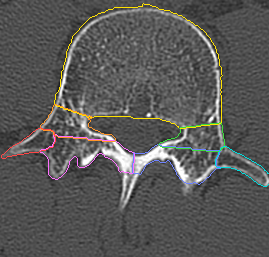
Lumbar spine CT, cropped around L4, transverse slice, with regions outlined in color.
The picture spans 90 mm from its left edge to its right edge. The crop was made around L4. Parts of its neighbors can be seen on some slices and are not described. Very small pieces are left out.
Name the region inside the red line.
The right transverse process of L4.
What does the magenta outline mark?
The right lamina and pars region of L4.
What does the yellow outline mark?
The vertebral body of L4.
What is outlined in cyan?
The left transverse process of L4.
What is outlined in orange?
The right pedicle of L4.
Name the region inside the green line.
The left pedicle of L4.
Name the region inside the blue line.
The left lamina and pars region of L4.